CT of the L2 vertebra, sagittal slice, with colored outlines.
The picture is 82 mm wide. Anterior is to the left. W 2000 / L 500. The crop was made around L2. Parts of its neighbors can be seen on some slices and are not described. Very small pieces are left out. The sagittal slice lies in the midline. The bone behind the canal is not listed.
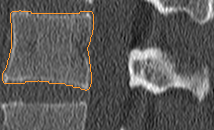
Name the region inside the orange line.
The vertebral body of L2.